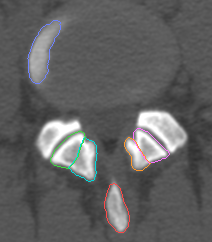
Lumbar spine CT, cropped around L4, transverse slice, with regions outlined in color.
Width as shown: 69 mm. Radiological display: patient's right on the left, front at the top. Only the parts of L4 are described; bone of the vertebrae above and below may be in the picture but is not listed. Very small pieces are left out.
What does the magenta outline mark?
The left inferior articular process of L4.
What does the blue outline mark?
The vertebral body of L4.
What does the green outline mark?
The right inferior articular process of L4.
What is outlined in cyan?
The right lamina of L4.
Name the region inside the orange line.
The left lamina of L4.
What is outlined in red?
The spinous process of L4.